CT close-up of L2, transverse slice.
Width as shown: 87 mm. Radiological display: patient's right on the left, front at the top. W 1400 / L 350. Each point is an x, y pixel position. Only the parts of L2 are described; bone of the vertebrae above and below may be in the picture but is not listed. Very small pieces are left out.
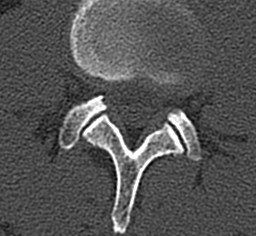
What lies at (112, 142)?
The right lamina of L2.
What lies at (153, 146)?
The left lamina of L2.
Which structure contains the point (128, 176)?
The spinous process of L2.
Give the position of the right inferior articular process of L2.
(93, 133).